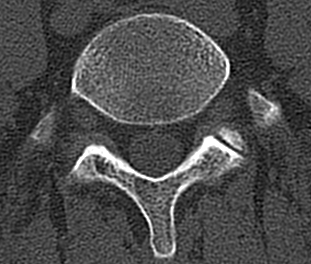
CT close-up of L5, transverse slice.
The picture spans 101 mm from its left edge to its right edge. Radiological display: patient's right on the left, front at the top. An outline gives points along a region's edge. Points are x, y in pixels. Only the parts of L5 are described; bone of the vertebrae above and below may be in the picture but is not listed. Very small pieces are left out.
Findings: The slice cuts L5 through the vertebral body, both pedicles, both transverse processes, both laminae with the pars regions, the left inferior articular process and the spinous process.
The vertebral body of L5 is at outline (144, 11) (193, 20) (231, 58) (231, 80) (185, 123) (119, 126) (70, 92) (72, 64) (83, 45) (111, 21).
Position of the right pedicle of L5: outline (55, 112) (54, 134) (45, 138) (44, 124) (39, 122).
Position of the left pedicle of L5: outline (248, 89) (254, 89) (268, 100) (280, 104) (269, 106) (264, 110) (268, 123) (255, 121) (248, 104).
The right transverse process of L5 is at outline (38, 122) (44, 123) (44, 136) (47, 137) (44, 139) (45, 143) (41, 144) (32, 143) (29, 139) (30, 131).
Left transverse process of L5: outline (272, 105) (279, 105) (280, 118) (269, 125) (264, 109).
The right lamina and pars region of L5 is at outline (91, 143) (125, 157) (144, 173) (158, 176) (159, 196) (128, 197) (104, 182) (68, 185) (65, 180) (75, 159) (84, 146).
The left lamina and pars region of L5 is at outline (207, 135) (213, 136) (210, 140) (235, 167) (225, 173) (218, 183) (189, 186) (180, 196) (159, 196) (158, 176) (169, 173) (183, 162).
Left inferior articular process of L5: outline (210, 137) (218, 138) (232, 149) (239, 152) (245, 158) (243, 164) (235, 166) (210, 140).
Position of the spinous process of L5: outline (130, 196) (180, 196) (176, 209) (179, 253) (174, 256) (175, 261) (160, 261) (168, 259) (154, 258) (151, 254) (146, 221).